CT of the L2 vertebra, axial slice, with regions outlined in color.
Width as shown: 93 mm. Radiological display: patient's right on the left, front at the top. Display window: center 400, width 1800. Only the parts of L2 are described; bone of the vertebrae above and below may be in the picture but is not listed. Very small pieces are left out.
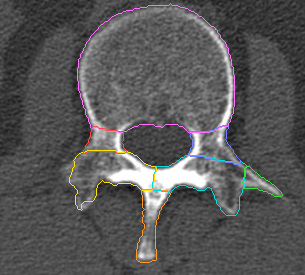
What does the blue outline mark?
The left pedicle of L2.
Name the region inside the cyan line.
The left lamina and pars region of L2.
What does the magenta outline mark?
The vertebral body of L2.
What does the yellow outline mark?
The right lamina and pars region of L2.
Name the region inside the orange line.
The spinous process of L2.
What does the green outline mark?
The left transverse process of L2.
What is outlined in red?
The right pedicle of L2.